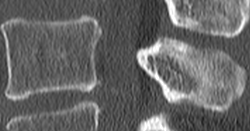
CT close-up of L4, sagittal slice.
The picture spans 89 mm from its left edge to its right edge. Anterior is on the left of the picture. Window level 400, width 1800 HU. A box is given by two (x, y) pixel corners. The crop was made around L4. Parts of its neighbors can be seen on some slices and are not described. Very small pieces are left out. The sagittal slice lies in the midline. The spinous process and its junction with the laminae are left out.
Findings: The slice cuts L4 through the vertebral body. The body is about 30 mm high at the front, 24 mm centrally and 27 mm at the back. Midline anteroposterior diameter of the bony canal: about 14 mm.
The vertebral body of L4 is at box (0, 15)-(101, 101).